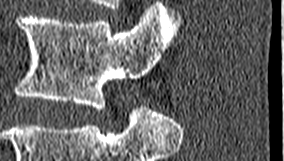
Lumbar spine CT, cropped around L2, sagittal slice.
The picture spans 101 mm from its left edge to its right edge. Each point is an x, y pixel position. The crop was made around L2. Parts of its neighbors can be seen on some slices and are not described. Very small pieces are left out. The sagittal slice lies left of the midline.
Of L2, the slice shows the vertebral body, the left pedicle, the left superior articular process and the left lamina and pars region.
Vertebral body of L2: (69, 61).
The left pedicle of L2 is at (121, 47).
Left superior articular process of L2: (157, 24).
The left lamina and pars region of L2 is at (146, 56).